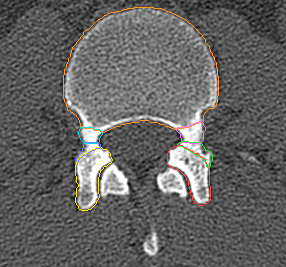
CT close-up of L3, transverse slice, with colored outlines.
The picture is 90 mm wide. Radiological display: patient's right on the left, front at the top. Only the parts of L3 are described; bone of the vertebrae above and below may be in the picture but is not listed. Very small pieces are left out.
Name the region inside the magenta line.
The left pedicle of L3.
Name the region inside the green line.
The left lamina and pars region of L3.
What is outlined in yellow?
The right superior articular process of L3.
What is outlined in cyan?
The right pedicle of L3.
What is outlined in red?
The left superior articular process of L3.
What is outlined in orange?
The vertebral body of L3.
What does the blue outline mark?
The right lamina and pars region of L3.